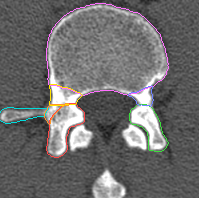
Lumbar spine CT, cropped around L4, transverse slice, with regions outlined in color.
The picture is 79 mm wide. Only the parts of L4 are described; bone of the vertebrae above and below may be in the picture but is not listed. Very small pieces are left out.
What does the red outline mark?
The right superior articular process of L4.
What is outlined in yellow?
The right pedicle of L4.
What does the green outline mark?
The left superior articular process of L4.
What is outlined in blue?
The left pedicle of L4.
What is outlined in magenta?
The vertebral body of L4.
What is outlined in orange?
The right lamina and pars region of L4.
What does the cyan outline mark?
The right transverse process of L4.